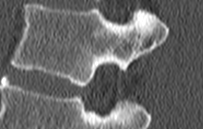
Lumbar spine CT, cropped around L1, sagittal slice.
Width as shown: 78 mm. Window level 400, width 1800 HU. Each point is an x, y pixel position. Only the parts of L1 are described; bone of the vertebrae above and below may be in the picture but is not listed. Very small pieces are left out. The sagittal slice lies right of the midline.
- Parts of L1 on this slice: the vertebral body, the right pedicle, the right superior articular process and the right lamina and pars region.
Vertebral body of L1: (66, 44).
Position of the right pedicle of L1: (108, 46).
Right superior articular process of L1: (148, 28).
Position of the right lamina and pars region of L1: (128, 47).